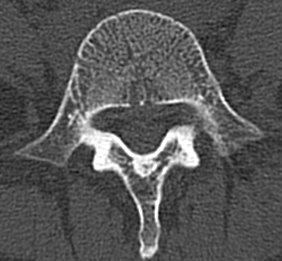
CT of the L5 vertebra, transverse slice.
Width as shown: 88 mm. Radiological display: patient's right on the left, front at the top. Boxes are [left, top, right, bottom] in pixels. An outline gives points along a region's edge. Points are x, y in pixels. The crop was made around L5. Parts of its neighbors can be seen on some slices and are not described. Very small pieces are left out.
Position of the vertebral body of L5: box [64, 8, 220, 112].
The right pedicle of L5 is at box [51, 99, 104, 133].
Position of the left pedicle of L5: box [187, 86, 236, 127].
Right transverse process of L5: box [13, 126, 52, 161].
The left transverse process of L5 is at box [228, 113, 264, 143].
Right lamina and pars region of L5: box [43, 131, 147, 184].
The left lamina and pars region of L5 is at outline 177,126 228,127 228,134 238,143 250,143 232,154 220,155 210,137 199,132 196,137 199,165 195,168 175,165 163,184 147,184 145,155 156,150 166,133.
Position of the spinous process of L5: box [125, 184, 163, 260].
Parts of L5 on this slice: the vertebral body, both pedicles, both transverse processes, both laminae with the pars regions and the spinous process.